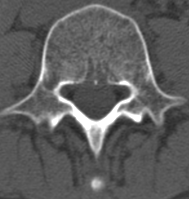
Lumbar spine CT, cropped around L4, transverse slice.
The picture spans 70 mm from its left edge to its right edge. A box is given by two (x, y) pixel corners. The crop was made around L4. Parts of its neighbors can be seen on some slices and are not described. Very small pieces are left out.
Position of the vertebral body of L4: box (40, 2)-(154, 86).
The right pedicle of L4 is at box (29, 72)-(71, 103).
Left pedicle of L4: box (121, 76)-(160, 102).
The right transverse process of L4 is at box (0, 94)-(30, 117).
Left transverse process of L4: box (157, 90)-(187, 111).
Right lamina and pars region of L4: box (24, 102)-(95, 143).
Left lamina and pars region of L4: box (95, 99)-(165, 143).
Position of the spinous process of L4: box (89, 142)-(103, 158).
- Parts of L4 on this slice: the vertebral body, both pedicles, both transverse processes, both laminae with the pars regions and the spinous process.
- On this slice the right pedicle is about 10 mm wide and the left pedicle about 11 mm.